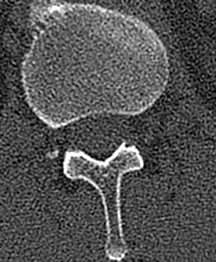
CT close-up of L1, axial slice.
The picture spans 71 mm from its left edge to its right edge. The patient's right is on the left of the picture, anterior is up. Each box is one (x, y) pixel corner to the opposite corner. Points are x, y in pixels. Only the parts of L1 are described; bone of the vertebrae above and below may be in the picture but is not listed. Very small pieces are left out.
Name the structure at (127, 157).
The left lamina of L1.
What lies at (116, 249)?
The spinous process of L1.
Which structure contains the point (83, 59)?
The vertebral body of L1.
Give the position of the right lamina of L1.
Box (46, 148) to (60, 160); box (62, 149) to (107, 184).